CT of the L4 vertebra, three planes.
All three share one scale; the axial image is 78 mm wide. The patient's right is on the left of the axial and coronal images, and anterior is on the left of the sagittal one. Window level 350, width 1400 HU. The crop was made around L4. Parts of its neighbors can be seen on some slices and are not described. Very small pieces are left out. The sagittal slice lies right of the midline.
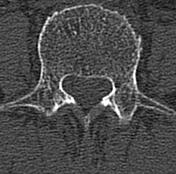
Image 1, axial, parts of L4: the vertebral body, both pedicles, both transverse processes, the left superior articular process and both laminae with the pars regions.
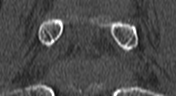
Image 2, coronal, parts of L4: the vertebral body and both pedicles.
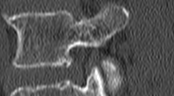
Image 3, sagittal, parts of L4: the vertebral body, the right pedicle, the right superior articular process, the right lamina and pars region and the right inferior articular process.
- Widths on image 1: right pedicle about 11 mm, left pedicle about 11 mm.
- The interpedicular distance on image 1 is about 21 mm.